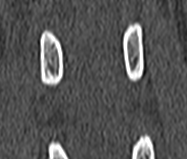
CT close-up of L1, coronal slice.
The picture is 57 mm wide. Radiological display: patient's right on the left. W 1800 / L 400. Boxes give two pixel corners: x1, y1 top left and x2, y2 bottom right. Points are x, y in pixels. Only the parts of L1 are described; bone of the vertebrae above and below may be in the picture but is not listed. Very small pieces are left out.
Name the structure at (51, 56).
The right pedicle of L1.
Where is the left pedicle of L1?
Box x1=123 y1=24 x2=144 y2=81.
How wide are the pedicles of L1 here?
Widths on this slice: right pedicle about 7 mm, left pedicle about 6 mm.